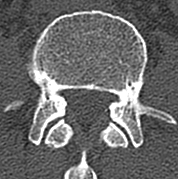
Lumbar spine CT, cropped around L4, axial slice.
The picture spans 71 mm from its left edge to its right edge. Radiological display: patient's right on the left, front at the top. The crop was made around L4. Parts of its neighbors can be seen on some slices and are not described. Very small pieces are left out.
Parts of L4 on this slice: the vertebral body, both pedicles, both transverse processes and both superior articular processes. On this slice the left pedicle is about 8 mm wide.